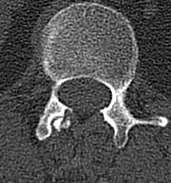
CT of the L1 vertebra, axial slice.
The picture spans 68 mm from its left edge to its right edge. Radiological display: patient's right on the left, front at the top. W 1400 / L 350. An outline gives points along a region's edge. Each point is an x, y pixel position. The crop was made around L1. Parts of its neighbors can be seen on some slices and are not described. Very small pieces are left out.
- The slice cuts L1 through the vertebral body, the left pedicle, the left transverse process, both superior articular processes and the left lamina and pars region.
The vertebral body of L1 is at outline 80,1 112,6 131,20 140,63 128,88 91,80 60,86 43,73 42,27 59,8.
The left pedicle of L1 is at outline 116,86 128,87 124,100 112,99 109,87.
Left transverse process of L1: outline 154,117 165,117 168,122 164,127 150,124 135,124 134,121 135,119 151,120.
Position of the right superior articular process of L1: outline 53,97 57,97 66,106 62,116 53,121 52,135 45,140 38,140 35,131 39,118 47,102.
Position of the left superior articular process of L1: outline 112,98 123,106 130,120 136,122 129,132 126,146 120,149 116,146 112,128 101,112.
Position of the left lamina and pars region of L1: outline 116,99 122,99 125,101 125,103 128,109 135,119 134,122 130,121 123,107.